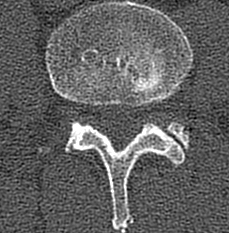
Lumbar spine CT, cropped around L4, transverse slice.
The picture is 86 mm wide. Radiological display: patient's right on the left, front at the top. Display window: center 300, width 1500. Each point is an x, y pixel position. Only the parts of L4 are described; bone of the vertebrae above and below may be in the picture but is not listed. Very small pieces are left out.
Parts of L4 on this slice: the vertebral body, both laminae, the left inferior articular process and the spinous process.
Vertebral body of L4: (112, 53).
The right lamina of L4 is at (83, 138).
The left lamina of L4 is at (147, 141).
Position of the left inferior articular process of L4: (169, 144).
Position of the spinous process of L4: (118, 174).